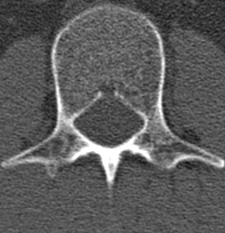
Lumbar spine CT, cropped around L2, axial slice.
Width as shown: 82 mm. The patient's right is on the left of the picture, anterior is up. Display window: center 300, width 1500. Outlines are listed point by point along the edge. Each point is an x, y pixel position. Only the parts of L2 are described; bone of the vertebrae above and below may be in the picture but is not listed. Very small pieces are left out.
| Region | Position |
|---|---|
| vertebral body of L2 | outline 98,3 134,8 158,27 168,60 164,108 136,114 117,102 101,102 81,116 56,108 54,36 68,19 |
| right pedicle of L2 | outline 57,108 80,115 75,121 75,124 80,132 65,133 54,130 |
| left pedicle of L2 | outline 158,107 163,107 167,122 178,138 137,133 143,124 137,112 149,111 |
| right transverse process of L2 | outline 41,143 39,162 22,164 11,169 3,169 0,166 3,159 |
| left transverse process of L2 | outline 178,137 221,156 224,160 224,167 216,169 200,161 180,161 177,156 |
| right lamina and pars region of L2 | outline 53,130 66,133 81,132 99,144 111,146 111,162 100,163 95,154 90,154 74,163 61,166 48,176 45,168 38,163 42,142 |
| left lamina and pars region of L2 | outline 134,133 177,138 177,155 180,163 175,169 169,169 128,152 122,155 120,161 111,162 111,146 123,142 |
| spinous process of L2 | outline 114,161 120,163 113,191 109,192 101,163 |
Of L2, the slice shows the vertebral body, both pedicles, both transverse processes, both laminae with the pars regions and the spinous process. The interpedicular distance on this slice is about 24 mm.